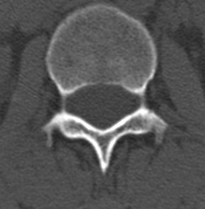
Lumbar spine CT, cropped around L2, axial slice.
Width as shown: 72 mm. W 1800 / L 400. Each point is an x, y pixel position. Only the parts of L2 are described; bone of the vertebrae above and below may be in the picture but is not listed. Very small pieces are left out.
Parts of L2 on this slice: the vertebral body, both laminae and the spinous process.
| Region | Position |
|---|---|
| vertebral body of L2 | (100, 44) |
| right lamina of L2 | (71, 126) |
| left lamina of L2 | (137, 122) |
| spinous process of L2 | (104, 157) |